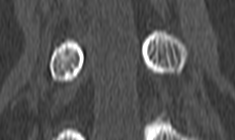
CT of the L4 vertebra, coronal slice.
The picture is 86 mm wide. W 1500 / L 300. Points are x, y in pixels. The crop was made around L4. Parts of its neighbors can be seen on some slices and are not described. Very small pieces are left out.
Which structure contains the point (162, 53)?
The left pedicle of L4.
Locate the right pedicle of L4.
(67, 62).
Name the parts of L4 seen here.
Both pedicles.
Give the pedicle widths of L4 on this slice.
On this slice the right pedicle is about 13 mm wide and the left pedicle about 15 mm.